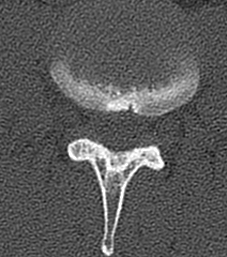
CT of the L3 vertebra, axial slice.
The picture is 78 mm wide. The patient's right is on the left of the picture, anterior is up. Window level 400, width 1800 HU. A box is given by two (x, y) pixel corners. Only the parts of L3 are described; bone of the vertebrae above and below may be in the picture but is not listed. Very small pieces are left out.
The vertebral body of L3 is at box (49, 42)-(201, 118).
Position of the right lamina of L3: box (66, 137)-(118, 181).
Left lamina of L3: box (115, 144)-(165, 182).
The spinous process of L3 is at box (98, 179)-(129, 256).
Of L3, the slice shows the vertebral body, both laminae and the spinous process.